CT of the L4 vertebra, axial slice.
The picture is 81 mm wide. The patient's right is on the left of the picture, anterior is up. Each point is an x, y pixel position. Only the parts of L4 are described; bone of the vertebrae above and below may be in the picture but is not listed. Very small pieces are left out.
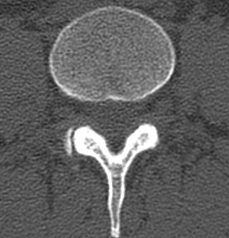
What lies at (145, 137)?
The left lamina of L4.
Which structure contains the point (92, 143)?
The right lamina of L4.
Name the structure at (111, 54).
The vertebral body of L4.
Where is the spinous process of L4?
(116, 176).
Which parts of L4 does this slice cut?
The vertebral body, both laminae and the spinous process.